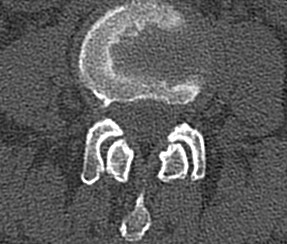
CT close-up of L3, transverse slice.
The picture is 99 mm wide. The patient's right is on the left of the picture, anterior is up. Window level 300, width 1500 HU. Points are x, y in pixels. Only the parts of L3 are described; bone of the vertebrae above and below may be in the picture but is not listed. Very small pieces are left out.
Findings: The slice cuts L3 through both laminae, both inferior articular processes and the spinous process.
The right lamina of L3 is at (121, 175).
Position of the left lamina of L3: (165, 174).
Position of the right inferior articular process of L3: (117, 149).
Left inferior articular process of L3: (178, 158).
The spinous process of L3 is at (134, 226).